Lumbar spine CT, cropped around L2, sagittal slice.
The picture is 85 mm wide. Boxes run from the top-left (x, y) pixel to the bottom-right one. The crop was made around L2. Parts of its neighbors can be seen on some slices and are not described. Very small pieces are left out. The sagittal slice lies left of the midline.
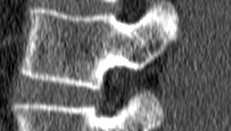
Parts of L2 on this slice: the vertebral body, the left pedicle, the left superior articular process and the left lamina and pars region.
{"vertebral body of L2": "box (18, 7) to (119, 92)", "left pedicle of L2": "box (106, 21) to (134, 69)", "left superior articular process of L2": "box (136, 0) to (180, 51)", "left lamina and pars region of L2": "box (132, 23) to (162, 71)"}